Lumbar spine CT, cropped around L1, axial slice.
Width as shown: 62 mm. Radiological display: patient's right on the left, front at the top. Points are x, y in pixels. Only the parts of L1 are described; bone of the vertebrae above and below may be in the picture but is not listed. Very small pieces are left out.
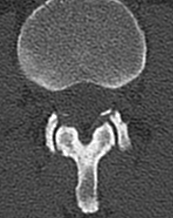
The right lamina of L1 is at (74, 148).
Left lamina of L1: (95, 149).
The right inferior articular process of L1 is at (62, 134).
The left inferior articular process of L1 is at (107, 131).
The spinous process of L1 is at (86, 191).
Findings: Of L1, the slice shows both laminae, both inferior articular processes and the spinous process.